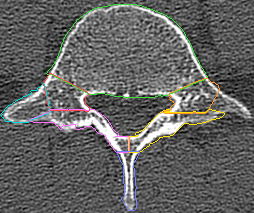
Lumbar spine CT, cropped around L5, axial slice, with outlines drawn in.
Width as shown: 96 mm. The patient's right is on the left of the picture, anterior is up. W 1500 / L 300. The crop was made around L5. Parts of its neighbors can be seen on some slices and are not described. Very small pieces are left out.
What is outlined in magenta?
The right lamina and pars region of L5.
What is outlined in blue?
The spinous process of L5.
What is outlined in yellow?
The left lamina and pars region of L5.
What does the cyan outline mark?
The right transverse process of L5.
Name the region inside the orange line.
The left pedicle of L5.
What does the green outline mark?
The vertebral body of L5.
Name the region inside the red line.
The right pedicle of L5.